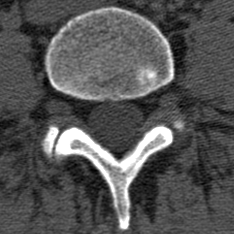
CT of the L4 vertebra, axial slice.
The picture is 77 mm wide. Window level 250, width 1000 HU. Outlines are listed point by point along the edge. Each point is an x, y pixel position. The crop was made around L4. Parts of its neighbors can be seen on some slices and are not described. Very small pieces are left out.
Findings: The slice cuts L4 through the vertebral body, both laminae and the spinous process.
The vertebral body of L4 is at outline 105,5 129,8 161,27 176,61 171,85 141,99 102,103 49,86 43,60 50,38 74,15.
Right lamina of L4: outline 74,126 119,158 121,180 107,181 83,157 61,157 66,140 61,134.
Left lamina of L4: outline 156,125 165,125 171,129 174,135 172,145 152,156 132,183 121,180 119,158 131,151 144,134.
Position of the spinous process of L4: outline 111,180 131,181 129,189 132,204 131,220 129,229 126,231 119,229 113,209 107,181.